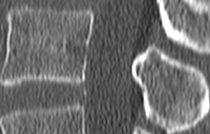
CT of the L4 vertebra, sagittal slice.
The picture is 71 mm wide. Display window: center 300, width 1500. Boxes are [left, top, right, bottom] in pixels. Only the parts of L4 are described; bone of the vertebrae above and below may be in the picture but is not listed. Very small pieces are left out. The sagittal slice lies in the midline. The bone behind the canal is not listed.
Findings: Parts of L4 on this slice: the vertebral body. The body is about 27 mm high at the front, 25 mm centrally and 27 mm at the back.
Vertebral body of L4: box [0, 8, 96, 88].